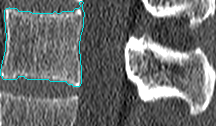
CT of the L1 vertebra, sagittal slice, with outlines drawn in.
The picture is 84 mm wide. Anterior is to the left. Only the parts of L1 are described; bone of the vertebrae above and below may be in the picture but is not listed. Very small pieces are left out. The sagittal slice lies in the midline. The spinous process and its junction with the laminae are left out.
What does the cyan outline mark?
The vertebral body of L1.